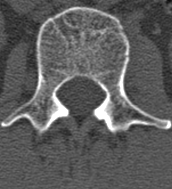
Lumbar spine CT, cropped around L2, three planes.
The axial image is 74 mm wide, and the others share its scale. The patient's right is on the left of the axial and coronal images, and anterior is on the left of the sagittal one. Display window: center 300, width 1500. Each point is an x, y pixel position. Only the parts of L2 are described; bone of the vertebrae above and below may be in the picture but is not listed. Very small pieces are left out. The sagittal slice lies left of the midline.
Image 1, axial, parts of L2: vertebral body of L2 at (82, 41); right pedicle of L2 at (45, 90); left pedicle of L2 at (115, 93); right transverse process of L2 at (21, 112); left transverse process of L2 at (139, 116); right superior articular process of L2 at (41, 128); right lamina and pars region of L2 at (42, 112); left lamina and pars region of L2 at (118, 117).
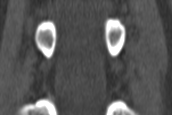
Image 2, coronal, parts of L2: right pedicle of L2 at (46, 32); left pedicle of L2 at (115, 33).
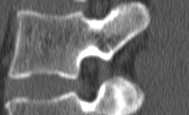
Image 3, sagittal, parts of L2: vertebral body of L2 at (44, 44); left pedicle of L2 at (92, 39); left superior articular process of L2 at (129, 19); left lamina and pars region of L2 at (113, 41).
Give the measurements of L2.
Widths on image 1: right pedicle about 9 mm, left pedicle about 8 mm. The interpedicular distance on image 1 is about 20 mm.